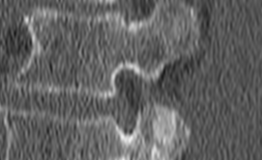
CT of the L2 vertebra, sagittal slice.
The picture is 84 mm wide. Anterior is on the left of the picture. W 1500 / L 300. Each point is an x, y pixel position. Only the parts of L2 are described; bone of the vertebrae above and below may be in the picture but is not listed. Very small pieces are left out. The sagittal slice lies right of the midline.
The slice cuts L2 through the vertebral body, the right pedicle, the right superior articular process and the right lamina and pars region.
{"vertebral body of L2": "(72, 54)", "right pedicle of L2": "(130, 48)", "right superior articular process of L2": "(173, 25)", "right lamina and pars region of L2": "(152, 60)"}